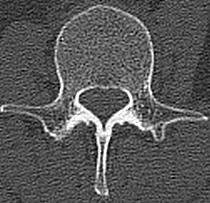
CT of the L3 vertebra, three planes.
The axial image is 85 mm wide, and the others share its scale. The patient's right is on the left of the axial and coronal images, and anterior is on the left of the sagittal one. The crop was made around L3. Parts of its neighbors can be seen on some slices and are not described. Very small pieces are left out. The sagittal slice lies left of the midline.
Image 1, axial, parts of L3: the vertebral body, both pedicles, both transverse processes, both laminae with the pars regions and the spinous process.
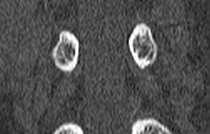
Image 2, coronal, parts of L3: both pedicles.
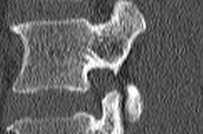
Image 3, sagittal, parts of L3: the vertebral body, the left pedicle, the left superior articular process, the left lamina and pars region and the left inferior articular process.
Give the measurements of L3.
On image 1 the left pedicle is about 10 mm wide. Midline anteroposterior diameter of the bony canal: about 11 mm.